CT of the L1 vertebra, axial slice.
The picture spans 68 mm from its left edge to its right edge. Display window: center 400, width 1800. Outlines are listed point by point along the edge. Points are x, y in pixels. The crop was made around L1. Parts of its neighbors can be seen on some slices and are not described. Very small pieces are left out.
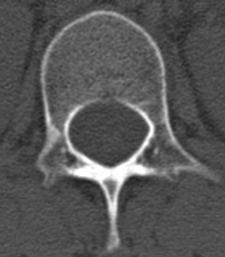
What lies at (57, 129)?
The right pedicle of L1.
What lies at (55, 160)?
The right lamina and pars region of L1.
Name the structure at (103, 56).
The vertebral body of L1.
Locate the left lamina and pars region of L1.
Outline (144, 139) (179, 142) (185, 151) (187, 170) (175, 182) (159, 177) (135, 176) (124, 184) (111, 186) (111, 166) (125, 160).
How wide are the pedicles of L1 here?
On this slice the right pedicle is about 8 mm wide and the left pedicle about 8 mm.